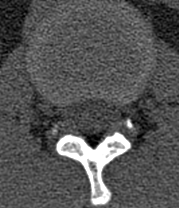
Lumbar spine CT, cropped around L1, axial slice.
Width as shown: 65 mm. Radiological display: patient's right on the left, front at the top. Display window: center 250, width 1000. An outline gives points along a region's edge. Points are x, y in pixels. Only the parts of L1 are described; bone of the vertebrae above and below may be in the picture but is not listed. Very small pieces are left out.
Parts of L1 on this slice: both laminae and the spinous process.
Position of the right lamina of L1: outline (67, 134) (84, 138) (90, 147) (95, 149) (95, 160) (78, 161) (58, 155) (56, 149) (63, 144).
The left lamina of L1 is at outline (116, 132) (124, 136) (124, 142) (128, 150) (110, 162) (108, 160) (95, 160) (94, 148) (105, 137).
The spinous process of L1 is at outline (79, 160) (110, 161) (103, 172) (103, 179) (112, 191) (112, 200) (106, 206) (94, 207) (90, 204) (89, 180).